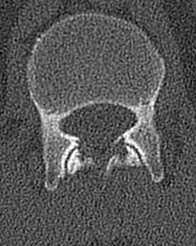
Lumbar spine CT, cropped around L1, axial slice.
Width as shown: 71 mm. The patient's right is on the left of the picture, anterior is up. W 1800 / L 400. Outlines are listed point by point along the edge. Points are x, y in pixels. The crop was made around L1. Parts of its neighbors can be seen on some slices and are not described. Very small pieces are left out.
The vertebral body of L1 is at outline 84,11 130,19 150,36 167,62 155,111 103,106 67,119 38,117 25,83 28,49 48,25.
The right pedicle of L1 is at outline 40,117 64,118 62,131 41,134.
Position of the left pedicle of L1: outline 153,109 156,113 155,125 135,125 133,112.
Position of the right superior articular process of L1: outline 60,133 76,135 80,140 66,161 65,177 55,191 48,191 44,186 43,156 48,141.
The left superior articular process of L1 is at outline 134,125 146,129 160,144 165,172 161,182 151,180 138,152 132,147 126,147 124,141 120,139 123,132.
Position of the right lamina and pars region of L1: outline 58,131 63,131 64,133 61,133 57,135 48,142 45,148 43,156 42,144 40,138 42,134 46,134 48,133 49,134.
Left lamina and pars region of L1: outline 137,125 139,125 150,125 151,124 156,125 161,134 161,138 162,139 161,147 159,143 145,129.
Parts of L1 on this slice: the vertebral body, both pedicles, both superior articular processes and both laminae with the pars regions. On this slice the right pedicle is about 8 mm wide.